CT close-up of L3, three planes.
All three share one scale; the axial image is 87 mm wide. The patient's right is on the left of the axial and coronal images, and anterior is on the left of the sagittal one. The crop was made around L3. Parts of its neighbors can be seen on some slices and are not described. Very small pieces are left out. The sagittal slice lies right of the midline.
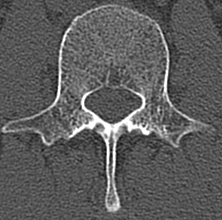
Image 1, axial, parts of L3: the vertebral body, both pedicles, both transverse processes, both laminae with the pars regions and the spinous process.
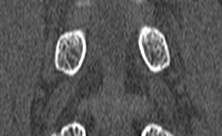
Image 2, coronal, parts of L3: both pedicles.
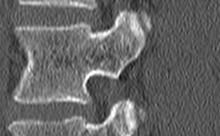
Image 3, sagittal, parts of L3: the vertebral body, the right pedicle, the right superior articular process and the right lamina and pars region.
Widths on image 1: right pedicle about 12 mm, left pedicle about 11 mm. On image 1 the pedicles lie about 21 mm apart. Midline anteroposterior diameter of the bony canal: about 13 mm.